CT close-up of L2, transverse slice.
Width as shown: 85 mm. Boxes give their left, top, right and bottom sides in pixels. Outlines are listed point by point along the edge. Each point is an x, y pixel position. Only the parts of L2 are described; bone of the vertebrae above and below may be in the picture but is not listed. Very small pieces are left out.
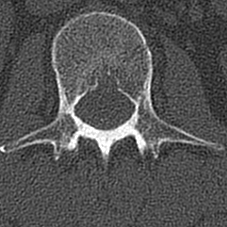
The slice cuts L2 through the vertebral body, both pedicles, both transverse processes, the left superior articular process and both laminae with the pars regions. Widths on this slice: right pedicle about 7 mm, left pedicle about 7 mm.
Vertebral body of L2: box left=50, top=11, right=154, bottom=101.
Position of the right pedicle of L2: box left=55, top=95, right=81, bottom=122.
Position of the left pedicle of L2: box left=127, top=87, right=164, bottom=124.
Right transverse process of L2: box left=0, top=126, right=48, bottom=153.
Position of the left transverse process of L2: outline (164, 121) (224, 149) (215, 150) (206, 146) (167, 142) (162, 131).
Position of the left superior articular process of L2: box left=138, top=146, right=157, bottom=159.
The right lamina and pars region of L2 is at box left=46, top=120, right=105, bottom=160.
The left lamina and pars region of L2 is at box left=104, top=119, right=167, bottom=157.